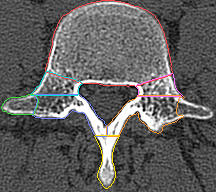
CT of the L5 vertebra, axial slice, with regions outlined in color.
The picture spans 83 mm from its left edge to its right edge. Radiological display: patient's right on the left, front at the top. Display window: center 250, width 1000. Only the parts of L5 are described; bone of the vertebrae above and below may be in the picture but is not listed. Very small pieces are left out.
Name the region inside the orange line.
The left lamina and pars region of L5.
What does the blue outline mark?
The right lamina and pars region of L5.
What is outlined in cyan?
The right pedicle of L5.
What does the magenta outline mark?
The left pedicle of L5.
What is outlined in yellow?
The spinous process of L5.
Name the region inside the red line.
The vertebral body of L5.
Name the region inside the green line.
The right transverse process of L5.